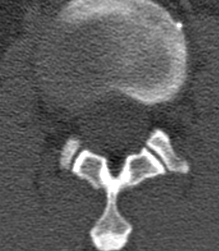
Lumbar spine CT, cropped around L1, transverse slice.
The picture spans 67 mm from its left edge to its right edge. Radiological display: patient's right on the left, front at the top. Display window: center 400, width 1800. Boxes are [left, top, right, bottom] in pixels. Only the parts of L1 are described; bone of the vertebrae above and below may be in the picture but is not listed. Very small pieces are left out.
Of L1, the slice shows both laminae, both inferior articular processes and the spinous process.
The right lamina of L1 is at box [75, 152, 109, 189].
The left lamina of L1 is at box [109, 153, 149, 189].
The right inferior articular process of L1 is at box [71, 148, 91, 174].
Left inferior articular process of L1: box [138, 147, 166, 179].
The spinous process of L1 is at box [89, 188, 133, 250].